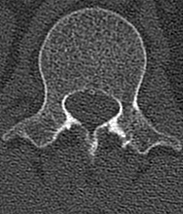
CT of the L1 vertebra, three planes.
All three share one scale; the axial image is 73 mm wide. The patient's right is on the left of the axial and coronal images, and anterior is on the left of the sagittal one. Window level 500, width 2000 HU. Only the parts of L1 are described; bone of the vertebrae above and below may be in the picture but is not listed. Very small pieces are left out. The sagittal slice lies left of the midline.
Image 1, axial, parts of L1: the vertebral body, both pedicles, both transverse processes, both superior articular processes, both laminae with the pars regions and the spinous process.
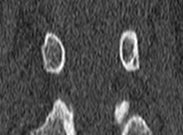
Image 2, coronal, parts of L1: both pedicles.
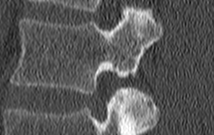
Image 3, sagittal, parts of L1: the vertebral body, the left pedicle, the left superior articular process and the left lamina and pars region.
Widths on image 1: right pedicle about 9 mm, left pedicle about 8 mm. The interpedicular distance on image 1 is about 21 mm. Midline anteroposterior diameter of the bony canal: about 13 mm.